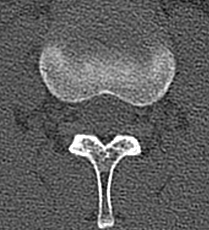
CT close-up of L1, axial slice.
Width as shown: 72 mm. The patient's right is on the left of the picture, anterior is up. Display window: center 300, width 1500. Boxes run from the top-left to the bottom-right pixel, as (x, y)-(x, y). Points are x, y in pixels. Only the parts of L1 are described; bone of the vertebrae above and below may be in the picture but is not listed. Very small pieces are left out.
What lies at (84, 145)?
The right lamina of L1.
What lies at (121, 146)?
The left lamina of L1.
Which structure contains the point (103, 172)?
The spinous process of L1.
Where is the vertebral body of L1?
Box (38, 34)-(176, 108).